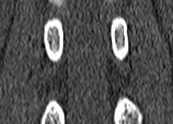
Lumbar spine CT, cropped around L2, coronal slice.
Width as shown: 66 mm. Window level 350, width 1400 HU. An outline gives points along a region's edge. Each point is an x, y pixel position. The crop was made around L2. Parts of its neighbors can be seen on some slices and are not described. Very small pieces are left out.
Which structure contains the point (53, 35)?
The right pedicle of L2.
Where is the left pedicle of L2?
Outline (113, 18) (124, 18) (128, 26) (129, 51) (122, 60) (115, 57) (112, 49) (111, 21).
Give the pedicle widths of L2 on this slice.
Widths on this slice: right pedicle about 8 mm, left pedicle about 7 mm.